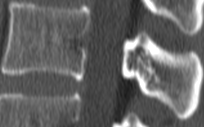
CT close-up of L2, sagittal slice.
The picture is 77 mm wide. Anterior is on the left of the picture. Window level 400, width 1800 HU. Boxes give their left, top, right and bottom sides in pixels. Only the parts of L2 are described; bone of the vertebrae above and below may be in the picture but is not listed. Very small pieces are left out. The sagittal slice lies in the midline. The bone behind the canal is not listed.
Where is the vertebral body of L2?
Box left=0, top=2, right=91, bottom=81.
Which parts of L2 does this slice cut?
The vertebral body.
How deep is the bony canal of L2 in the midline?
Midline anteroposterior diameter of the bony canal: about 14 mm.